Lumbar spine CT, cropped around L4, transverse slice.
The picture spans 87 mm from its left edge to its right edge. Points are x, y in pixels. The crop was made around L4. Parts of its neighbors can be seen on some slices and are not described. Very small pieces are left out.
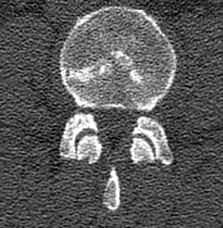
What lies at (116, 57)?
The vertebral body of L4.
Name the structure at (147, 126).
The left superior articular process of L4.
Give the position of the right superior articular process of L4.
(67, 149).
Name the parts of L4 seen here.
The vertebral body and both superior articular processes.